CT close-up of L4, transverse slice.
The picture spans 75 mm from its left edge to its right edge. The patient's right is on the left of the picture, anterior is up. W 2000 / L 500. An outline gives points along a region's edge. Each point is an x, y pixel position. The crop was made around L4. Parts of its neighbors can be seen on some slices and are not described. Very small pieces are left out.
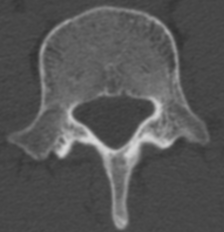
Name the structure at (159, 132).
The left lamina and pars region of L4.
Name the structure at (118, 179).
The spinous process of L4.
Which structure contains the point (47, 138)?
The right lamina and pars region of L4.
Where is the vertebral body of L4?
Outline 96,5 139,8 165,20 179,46 184,88 149,102 105,99 78,108 39,99 40,41 63,17.
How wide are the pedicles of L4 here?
On this slice the right pedicle is about 13 mm wide and the left pedicle about 12 mm.